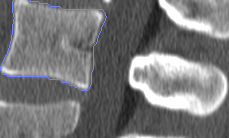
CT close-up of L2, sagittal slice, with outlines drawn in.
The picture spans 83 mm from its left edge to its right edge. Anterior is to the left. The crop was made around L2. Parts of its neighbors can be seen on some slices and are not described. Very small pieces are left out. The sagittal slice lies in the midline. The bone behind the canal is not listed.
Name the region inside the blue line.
The vertebral body of L2.